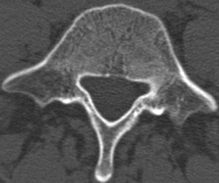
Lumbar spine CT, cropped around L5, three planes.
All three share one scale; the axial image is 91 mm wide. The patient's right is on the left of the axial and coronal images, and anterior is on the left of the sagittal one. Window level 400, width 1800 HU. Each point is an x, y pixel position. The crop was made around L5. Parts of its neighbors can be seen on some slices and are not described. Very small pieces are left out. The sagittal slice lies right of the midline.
Image 1, axial, parts of L5: vertebral body of L5 at (120, 42); right pedicle of L5 at (51, 70); left pedicle of L5 at (177, 85); right transverse process of L5 at (27, 80); left transverse process of L5 at (194, 96); right lamina and pars region of L5 at (69, 93); left lamina and pars region of L5 at (154, 103); spinous process of L5 at (103, 171).
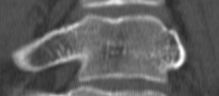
Image 2, coronal, parts of L5: vertebral body of L5 at (135, 47); right pedicle of L5 at (56, 50); right transverse process of L5 at (27, 57).
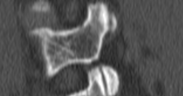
Image 3, sagittal, parts of L5: vertebral body of L5 at (51, 44); right pedicle of L5 at (71, 39); right superior articular process of L5 at (97, 20); right lamina and pars region of L5 at (90, 47); right inferior articular process of L5 at (111, 78).
- The bony canal measures about 17 mm from front to back in the midline.